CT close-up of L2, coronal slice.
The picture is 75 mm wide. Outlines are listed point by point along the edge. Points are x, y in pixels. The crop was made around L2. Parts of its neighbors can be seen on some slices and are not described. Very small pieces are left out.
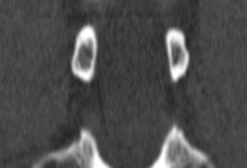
Position of the right pedicle of L2: outline (83, 25) (93, 25) (98, 35) (96, 72) (89, 82) (79, 81) (70, 70) (75, 37).
Left pedicle of L2: outline (170, 27) (182, 28) (191, 56) (186, 75) (174, 82) (168, 74) (164, 44) (165, 31).
Of L2, the slice shows both pedicles. Widths on this slice: right pedicle about 8 mm, left pedicle about 8 mm.